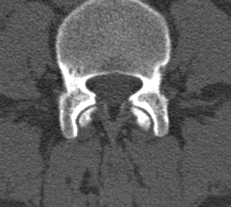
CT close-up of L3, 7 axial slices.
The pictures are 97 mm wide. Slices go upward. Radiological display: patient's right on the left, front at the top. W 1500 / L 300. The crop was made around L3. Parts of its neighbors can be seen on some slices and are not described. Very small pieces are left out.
Image 1, axial, parts of L3: both inferior articular processes.
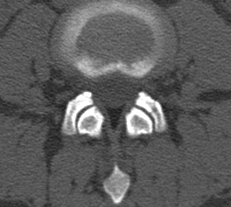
Image 2, axial, parts of L3: both laminae, both inferior articular processes and the spinous process.
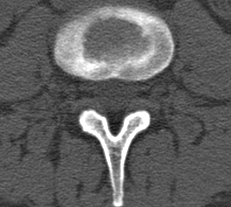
Image 3, axial, parts of L3: the vertebral body, both laminae and the spinous process.
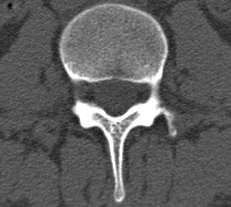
Image 4, axial, parts of L3: the vertebral body, the left pedicle, the right lamina, the left lamina and pars region and the spinous process.
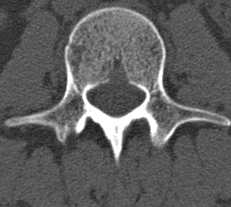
Image 5, axial, parts of L3: the vertebral body, both pedicles, both transverse processes, the left superior articular process, both laminae with the pars regions and the spinous process.
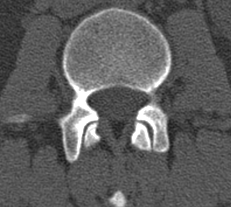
Image 6, axial, parts of L3: the vertebral body, both pedicles, the right transverse process, both superior articular processes and the right lamina and pars region.
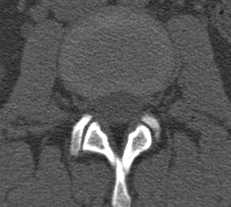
Image 7, axial, parts of L3: both superior articular processes.
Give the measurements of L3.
Widths on image 5: right pedicle about 10 mm, left pedicle about 9 mm. The interpedicular distance on image 5 is about 23 mm. The body is about 44 mm wide and 30 mm deep at mid-height.